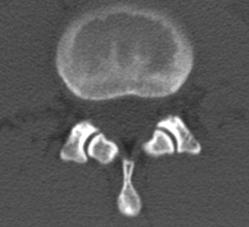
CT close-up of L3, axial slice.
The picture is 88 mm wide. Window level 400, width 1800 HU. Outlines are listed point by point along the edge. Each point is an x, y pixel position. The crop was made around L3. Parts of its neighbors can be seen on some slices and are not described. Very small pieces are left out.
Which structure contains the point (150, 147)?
The left lamina of L3.
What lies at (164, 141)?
The left inferior articular process of L3.
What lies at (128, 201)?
The spinous process of L3.
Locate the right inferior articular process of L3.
Outline 98,132 103,132 105,136 101,151 96,159 90,158 84,162 87,144.